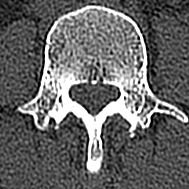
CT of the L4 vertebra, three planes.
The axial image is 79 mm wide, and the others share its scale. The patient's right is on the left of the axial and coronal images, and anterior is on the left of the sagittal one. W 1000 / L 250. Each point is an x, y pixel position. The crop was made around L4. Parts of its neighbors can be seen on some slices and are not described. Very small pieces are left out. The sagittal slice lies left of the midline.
Image 1, axial, parts of L4: vertebral body of L4 at (94, 45); right pedicle of L4 at (48, 90); left pedicle of L4 at (141, 92); right transverse process of L4 at (27, 108); left transverse process of L4 at (157, 105); left superior articular process of L4 at (134, 127); right lamina and pars region of L4 at (46, 110); left lamina and pars region of L4 at (140, 113); spinous process of L4 at (95, 156).
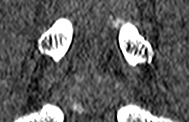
Image 2, coronal, parts of L4: vertebral body of L4 at (73, 21); right pedicle of L4 at (54, 42); left pedicle of L4 at (136, 49).
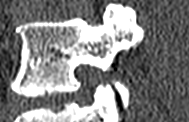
Image 3, sagittal, parts of L4: vertebral body of L4 at (51, 52); left pedicle of L4 at (91, 56); left superior articular process of L4 at (119, 23); left lamina and pars region of L4 at (109, 49); left inferior articular process of L4 at (123, 92).
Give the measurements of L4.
Summary: Widths on image 1: right pedicle about 13 mm, left pedicle about 13 mm. The interpedicular distance on image 1 is about 21 mm. The bony canal measures about 11 mm from front to back in the midline.